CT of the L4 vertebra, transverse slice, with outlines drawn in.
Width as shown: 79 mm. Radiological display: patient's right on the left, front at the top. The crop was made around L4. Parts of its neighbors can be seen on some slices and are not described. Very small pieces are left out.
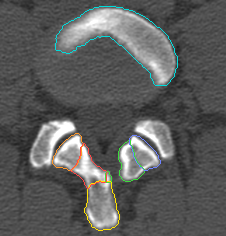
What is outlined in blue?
The left inferior articular process of L4.
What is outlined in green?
The left lamina of L4.
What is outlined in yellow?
The spinous process of L4.
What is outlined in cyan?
The vertebral body of L4.
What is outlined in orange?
The right inferior articular process of L4.
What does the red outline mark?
The right lamina of L4.